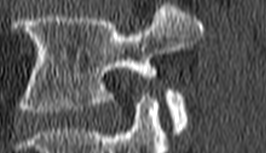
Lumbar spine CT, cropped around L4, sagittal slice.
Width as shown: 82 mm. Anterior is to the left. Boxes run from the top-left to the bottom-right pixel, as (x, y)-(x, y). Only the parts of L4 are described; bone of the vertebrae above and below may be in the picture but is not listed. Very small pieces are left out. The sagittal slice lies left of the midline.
- Of L4, the slice shows the vertebral body, the left pedicle, the left superior articular process, the left lamina and pars region and the left inferior articular process.
Position of the vertebral body of L4: box (10, 15)-(121, 113).
The left pedicle of L4 is at box (112, 31)-(140, 74).
Position of the left superior articular process of L4: box (145, 2)-(205, 52).
The left lamina and pars region of L4 appears in 2 pieces: box (139, 29)-(173, 80); box (164, 87)-(185, 106).
Position of the left inferior articular process of L4: box (165, 100)-(189, 137).